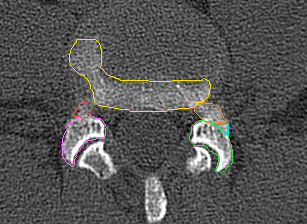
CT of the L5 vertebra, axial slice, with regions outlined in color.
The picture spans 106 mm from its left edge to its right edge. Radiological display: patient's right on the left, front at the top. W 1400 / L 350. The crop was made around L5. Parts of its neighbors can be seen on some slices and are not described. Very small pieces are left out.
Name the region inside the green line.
The left superior articular process of L5.
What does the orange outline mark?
The left pedicle of L5.
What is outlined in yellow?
The vertebral body of L5.
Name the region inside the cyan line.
The left lamina and pars region of L5.
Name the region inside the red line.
The right pedicle of L5.
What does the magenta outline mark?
The right superior articular process of L5.